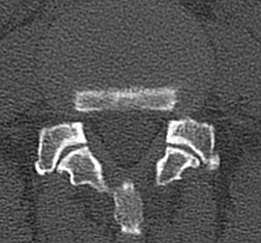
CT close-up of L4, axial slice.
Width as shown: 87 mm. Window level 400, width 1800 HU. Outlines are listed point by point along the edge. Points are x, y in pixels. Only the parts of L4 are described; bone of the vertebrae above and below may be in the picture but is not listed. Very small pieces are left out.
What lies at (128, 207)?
The spinous process of L4.
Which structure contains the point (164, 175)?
The left lamina of L4.
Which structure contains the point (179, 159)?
The left inferior articular process of L4.
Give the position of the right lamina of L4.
Outline 93,155 102,163 103,174 111,186 131,181 131,192 112,195 88,186 72,186 70,179 88,165.